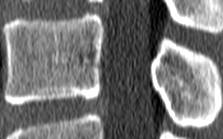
Lumbar spine CT, cropped around L4, sagittal slice.
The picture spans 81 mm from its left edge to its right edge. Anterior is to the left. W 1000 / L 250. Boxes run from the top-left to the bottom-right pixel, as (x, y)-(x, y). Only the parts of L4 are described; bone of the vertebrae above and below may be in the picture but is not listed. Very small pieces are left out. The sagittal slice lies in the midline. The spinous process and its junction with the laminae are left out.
Findings: Parts of L4 on this slice: the vertebral body. Body height: about 32 mm anterior, 28 mm central, 31 mm posterior.
The vertebral body of L4 is at box (0, 16)-(105, 107).